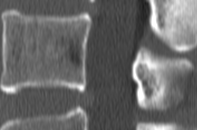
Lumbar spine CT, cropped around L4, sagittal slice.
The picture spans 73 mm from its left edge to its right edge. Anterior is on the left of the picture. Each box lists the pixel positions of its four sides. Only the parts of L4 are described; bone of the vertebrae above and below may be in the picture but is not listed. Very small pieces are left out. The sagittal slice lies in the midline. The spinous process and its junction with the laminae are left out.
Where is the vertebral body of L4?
Box left=0, top=10, right=93, bottom=96.
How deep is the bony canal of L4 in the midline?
Midline anteroposterior diameter of the bony canal: about 17 mm.